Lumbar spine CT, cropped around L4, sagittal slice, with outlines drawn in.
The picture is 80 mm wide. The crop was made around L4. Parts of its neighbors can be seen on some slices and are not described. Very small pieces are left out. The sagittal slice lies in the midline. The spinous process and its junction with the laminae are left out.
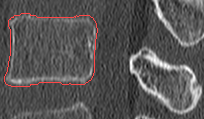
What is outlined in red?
The vertebral body of L4.